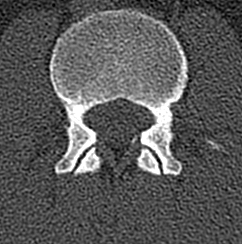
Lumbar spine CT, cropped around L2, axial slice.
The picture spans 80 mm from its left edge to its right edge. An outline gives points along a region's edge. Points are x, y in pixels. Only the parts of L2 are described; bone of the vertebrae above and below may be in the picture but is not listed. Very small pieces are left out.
Parts of L2 on this slice: the vertebral body, both pedicles, both superior articular processes and the left lamina and pars region.
Position of the vertebral body of L2: outline 112,8 152,14 178,36 190,72 175,105 149,112 118,101 87,111 64,106 55,94 48,76 54,38 87,12.
Right pedicle of L2: outline 67,105 88,110 85,115 85,124 70,125 67,123 64,106.
Position of the left pedicle of L2: outline 168,105 174,105 172,125 154,124 150,110.
The right superior articular process of L2 is at outline 82,125 96,132 94,146 87,149 78,159 72,172 56,175 54,165 67,150 70,128.
Position of the left superior articular process of L2: outline 149,127 157,128 166,135 172,153 183,164 180,175 164,175 158,157 151,149 141,144 140,134.
Left lamina and pars region of L2: outline 153,124 171,126 172,131 174,133 174,137 172,141 169,143 166,136 160,130 151,127.